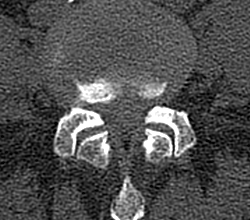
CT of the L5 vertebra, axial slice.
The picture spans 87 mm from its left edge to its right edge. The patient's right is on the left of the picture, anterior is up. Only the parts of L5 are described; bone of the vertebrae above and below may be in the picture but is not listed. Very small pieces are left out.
- Parts of L5 on this slice: both superior articular processes.